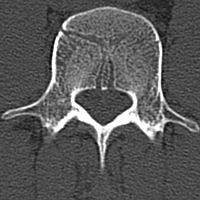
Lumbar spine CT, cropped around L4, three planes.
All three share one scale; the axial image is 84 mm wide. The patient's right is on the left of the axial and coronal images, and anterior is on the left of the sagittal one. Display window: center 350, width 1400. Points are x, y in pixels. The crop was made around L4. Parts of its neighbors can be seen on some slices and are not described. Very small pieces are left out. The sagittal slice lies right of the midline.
Image 1, axial, parts of L4: vertebral body of L4 at (107, 48); right pedicle of L4 at (55, 94); left pedicle of L4 at (155, 97); right transverse process of L4 at (33, 109); left transverse process of L4 at (173, 117); right superior articular process of L4 at (52, 132); left superior articular process of L4 at (148, 132); right lamina and pars region of L4 at (48, 114); left lamina and pars region of L4 at (155, 117); spinous process of L4 at (101, 144).
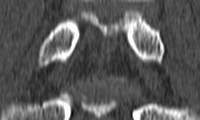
Image 2, coronal, parts of L4: vertebral body of L4 at (133, 23); right pedicle of L4 at (59, 46); left pedicle of L4 at (150, 47).
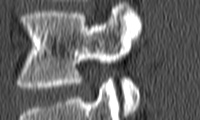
Image 3, sagittal, parts of L4: vertebral body of L4 at (58, 38); right pedicle of L4 at (95, 49); right superior articular process of L4 at (124, 21); right lamina and pars region of L4 at (114, 52); right inferior articular process of L4 at (131, 96).
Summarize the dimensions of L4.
- On image 1 the right pedicle is about 13 mm wide and the left pedicle about 14 mm.
- On image 1 the pedicles lie about 22 mm apart.
- Midline anteroposterior diameter of the bony canal: about 12 mm.